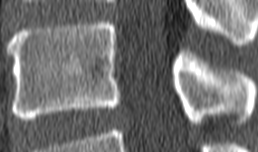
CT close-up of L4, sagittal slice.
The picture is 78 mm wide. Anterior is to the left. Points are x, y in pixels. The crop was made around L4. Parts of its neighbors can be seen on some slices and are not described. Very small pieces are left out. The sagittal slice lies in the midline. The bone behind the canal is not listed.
Vertebral body of L4: (56, 68).
Parts of L4 on this slice: the vertebral body. The body is about 28 mm high at the front, 26 mm centrally and 28 mm at the back. The bony canal measures about 16 mm from front to back in the midline.